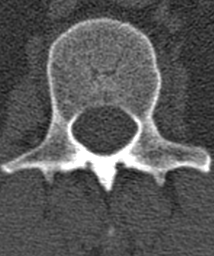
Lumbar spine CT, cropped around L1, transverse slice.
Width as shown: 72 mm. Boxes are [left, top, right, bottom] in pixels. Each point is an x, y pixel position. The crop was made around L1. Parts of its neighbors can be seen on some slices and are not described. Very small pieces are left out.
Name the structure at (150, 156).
The left lamina and pars region of L1.
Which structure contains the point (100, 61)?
The vertebral body of L1.
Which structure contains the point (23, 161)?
The right transverse process of L1.
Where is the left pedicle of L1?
Box [123, 107, 166, 141].
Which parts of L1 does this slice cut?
The vertebral body, both pedicles, both transverse processes, both laminae with the pars regions and the spinous process.